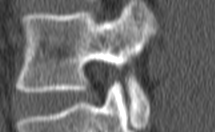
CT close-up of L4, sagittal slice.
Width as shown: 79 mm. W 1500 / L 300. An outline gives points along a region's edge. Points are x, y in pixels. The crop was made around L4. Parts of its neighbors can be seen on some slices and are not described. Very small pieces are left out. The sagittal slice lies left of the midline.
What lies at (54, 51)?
The vertebral body of L4.
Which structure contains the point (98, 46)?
The left pedicle of L4.
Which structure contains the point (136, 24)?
The left superior articular process of L4.
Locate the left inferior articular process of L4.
Outline 124,81 140,81 151,104 150,125 145,130 136,131 130,125 128,90.
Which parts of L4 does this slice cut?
The vertebral body, the left pedicle, the left superior articular process, the left lamina and pars region and the left inferior articular process.